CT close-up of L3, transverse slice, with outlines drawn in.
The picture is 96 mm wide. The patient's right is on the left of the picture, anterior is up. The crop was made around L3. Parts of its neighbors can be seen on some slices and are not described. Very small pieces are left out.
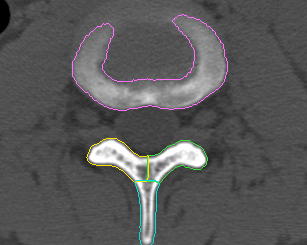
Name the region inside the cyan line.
The spinous process of L3.
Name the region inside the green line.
The left lamina of L3.
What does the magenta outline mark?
The vertebral body of L3.
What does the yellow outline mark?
The right lamina of L3.